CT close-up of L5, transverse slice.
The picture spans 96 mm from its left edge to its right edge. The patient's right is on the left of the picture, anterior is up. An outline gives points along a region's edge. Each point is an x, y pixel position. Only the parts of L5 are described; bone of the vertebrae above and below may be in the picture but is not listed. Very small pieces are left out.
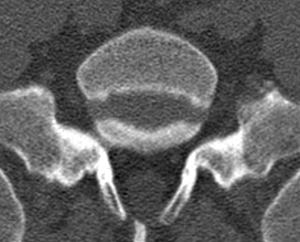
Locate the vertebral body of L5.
Outline (137, 27) (181, 33) (212, 58) (220, 89) (210, 107) (197, 110) (167, 94) (98, 104) (79, 93) (74, 74) (84, 56).
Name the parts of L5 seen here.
The vertebral body.